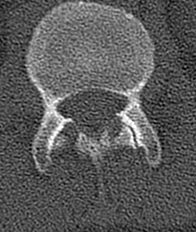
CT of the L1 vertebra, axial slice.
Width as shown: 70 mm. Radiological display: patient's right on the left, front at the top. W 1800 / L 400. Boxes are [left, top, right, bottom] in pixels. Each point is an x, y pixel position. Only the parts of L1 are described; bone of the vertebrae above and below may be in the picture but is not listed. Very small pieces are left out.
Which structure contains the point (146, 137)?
The left superior articular process of L1.
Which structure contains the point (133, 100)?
The left pedicle of L1.
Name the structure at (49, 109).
The right pedicle of L1.
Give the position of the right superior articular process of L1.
Box [33, 115, 71, 173].